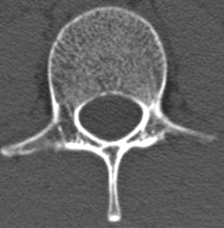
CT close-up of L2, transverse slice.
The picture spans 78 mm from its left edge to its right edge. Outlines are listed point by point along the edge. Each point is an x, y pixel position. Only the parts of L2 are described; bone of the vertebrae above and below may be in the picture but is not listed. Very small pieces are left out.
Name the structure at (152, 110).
The left pedicle of L2.
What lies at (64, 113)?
The right pedicle of L2.
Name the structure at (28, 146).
The right transverse process of L2.
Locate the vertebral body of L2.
Outline 106,5 129,8 154,25 167,52 164,94 135,103 103,97 85,106 50,98 46,61 57,32 75,15.
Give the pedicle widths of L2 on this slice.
Widths on this slice: right pedicle about 10 mm, left pedicle about 7 mm.